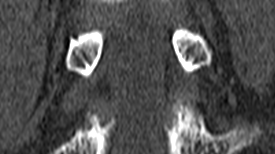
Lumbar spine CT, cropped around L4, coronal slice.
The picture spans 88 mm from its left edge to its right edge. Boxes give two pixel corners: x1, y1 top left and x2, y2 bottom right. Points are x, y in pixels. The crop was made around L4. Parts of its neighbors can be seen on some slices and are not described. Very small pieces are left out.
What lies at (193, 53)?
The left pedicle of L4.
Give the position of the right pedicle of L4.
Box x1=64 y1=28 x2=105 y2=79.
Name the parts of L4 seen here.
Both pedicles.
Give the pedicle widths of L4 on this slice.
On this slice the right pedicle is about 12 mm wide and the left pedicle about 11 mm.